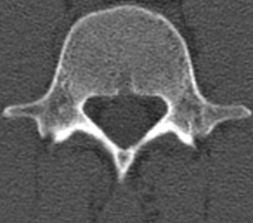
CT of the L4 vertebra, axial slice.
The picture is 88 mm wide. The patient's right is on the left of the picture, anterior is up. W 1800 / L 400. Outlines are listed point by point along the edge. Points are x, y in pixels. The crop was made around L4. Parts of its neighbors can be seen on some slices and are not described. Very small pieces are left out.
- Of L4, the slice shows the vertebral body, both pedicles, both transverse processes, the right superior articular process, both laminae with the pars regions and the spinous process.
- On this slice the right pedicle is about 13 mm wide and the left pedicle about 12 mm.
- The interpedicular distance on this slice is about 29 mm.
Vertebral body of L4: outline 114,4 168,16 186,38 198,85 162,100 128,94 91,99 53,83 72,21.
The right pedicle of L4 is at outline 53,82 90,98 82,105 83,109 46,105 44,97.
Left pedicle of L4: outline 195,85 206,98 202,109 166,107 163,97.
Position of the right transverse process of L4: outline 41,97 44,97 45,109 40,121 28,116 4,119 0,115 6,106 30,103.
Position of the left transverse process of L4: outline 206,99 223,106 245,104 252,115 250,118 223,120 213,130 208,130 203,125 200,112.
Position of the right superior articular process of L4: outline 47,135 57,135 62,141 51,152 47,152 46,148 42,148 44,143 40,139 40,136.
Right lamina and pars region of L4: outline 45,106 84,110 114,142 123,148 123,163 113,163 111,154 103,148 103,145 82,131 77,131 65,142 56,135 39,136 37,120 39,121 43,116.
Position of the left lamina and pars region of L4: outline 167,108 201,109 203,124 212,131 205,140 198,136 195,138 196,149 181,143 171,133 163,135 144,145 134,163 123,163 123,148 130,148 138,142.
Spinous process of L4: outline 113,163 133,163 122,183 117,179 117,170.